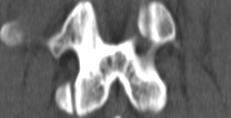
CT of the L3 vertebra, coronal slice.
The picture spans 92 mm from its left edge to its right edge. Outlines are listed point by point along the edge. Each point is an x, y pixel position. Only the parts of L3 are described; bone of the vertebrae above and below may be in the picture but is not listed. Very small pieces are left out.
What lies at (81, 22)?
The right superior articular process of L3.
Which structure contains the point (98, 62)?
The right lamina and pars region of L3.
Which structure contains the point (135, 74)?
The left lamina and pars region of L3.
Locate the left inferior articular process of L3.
Outline 155,79 162,79 167,86 166,105 159,112 143,110 148,87.
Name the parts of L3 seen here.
The right transverse process, both superior articular processes, both laminae with the pars regions and both inferior articular processes.